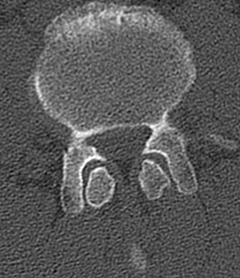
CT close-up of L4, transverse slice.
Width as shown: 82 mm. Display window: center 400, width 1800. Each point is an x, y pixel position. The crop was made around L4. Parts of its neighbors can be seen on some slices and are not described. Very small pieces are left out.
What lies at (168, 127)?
The left pedicle of L4.
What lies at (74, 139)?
The right pedicle of L4.
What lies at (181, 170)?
The left superior articular process of L4.
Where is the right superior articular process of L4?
(76, 160).
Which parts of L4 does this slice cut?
The vertebral body, both pedicles, the left transverse process, both superior articular processes and the left lamina and pars region.